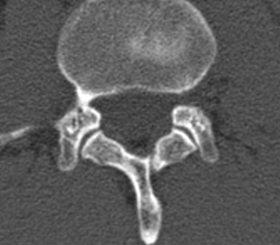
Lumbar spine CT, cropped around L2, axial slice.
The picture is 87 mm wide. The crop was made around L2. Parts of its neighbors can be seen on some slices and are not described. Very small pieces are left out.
The slice cuts L2 through both laminae, both inferior articular processes and the spinous process.